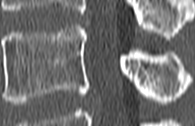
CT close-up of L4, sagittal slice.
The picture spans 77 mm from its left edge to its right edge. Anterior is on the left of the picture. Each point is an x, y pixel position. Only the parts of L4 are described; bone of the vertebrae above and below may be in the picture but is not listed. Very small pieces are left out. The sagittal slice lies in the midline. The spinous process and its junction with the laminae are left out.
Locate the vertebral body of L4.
(35, 63).
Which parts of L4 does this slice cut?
The vertebral body.
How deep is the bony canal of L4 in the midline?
The bony canal measures about 13 mm from front to back in the midline.